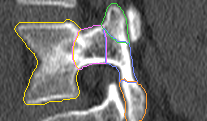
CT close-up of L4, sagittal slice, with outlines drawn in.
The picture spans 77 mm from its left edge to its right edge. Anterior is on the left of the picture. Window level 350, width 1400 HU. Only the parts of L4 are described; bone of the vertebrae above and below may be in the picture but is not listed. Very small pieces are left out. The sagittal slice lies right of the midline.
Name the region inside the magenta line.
The right pedicle of L4.
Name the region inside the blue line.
The right lamina and pars region of L4.
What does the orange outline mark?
The right inferior articular process of L4.
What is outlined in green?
The right superior articular process of L4.
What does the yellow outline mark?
The vertebral body of L4.